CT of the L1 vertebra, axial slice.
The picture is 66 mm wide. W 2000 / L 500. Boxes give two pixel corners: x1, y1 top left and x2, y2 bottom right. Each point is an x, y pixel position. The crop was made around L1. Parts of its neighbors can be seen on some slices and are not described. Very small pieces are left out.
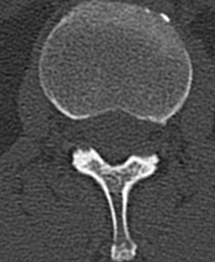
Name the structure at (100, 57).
The vertebral body of L1.
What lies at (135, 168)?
The left lamina of L1.
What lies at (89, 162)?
The right lamina of L1.
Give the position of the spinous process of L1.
Box x1=102 y1=188 x2=139 y2=261.
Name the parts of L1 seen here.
The vertebral body, both laminae and the spinous process.